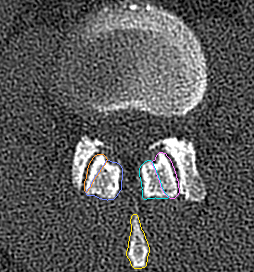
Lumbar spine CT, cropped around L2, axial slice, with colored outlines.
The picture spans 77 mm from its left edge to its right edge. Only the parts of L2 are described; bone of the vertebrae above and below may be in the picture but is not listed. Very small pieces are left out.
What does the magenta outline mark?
The left inferior articular process of L2.
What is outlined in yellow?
The spinous process of L2.
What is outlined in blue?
The right lamina of L2.
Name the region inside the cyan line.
The left lamina of L2.
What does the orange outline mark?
The right inferior articular process of L2.